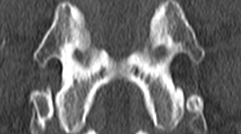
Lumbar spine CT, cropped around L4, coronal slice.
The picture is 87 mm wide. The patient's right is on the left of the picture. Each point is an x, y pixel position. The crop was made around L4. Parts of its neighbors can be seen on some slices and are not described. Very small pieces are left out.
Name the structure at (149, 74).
The left lamina and pars region of L4.
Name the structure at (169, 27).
The left superior articular process of L4.
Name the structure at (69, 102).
The right inferior articular process of L4.
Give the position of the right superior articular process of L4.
(67, 32).
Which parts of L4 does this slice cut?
Both superior articular processes, both laminae with the pars regions and both inferior articular processes.